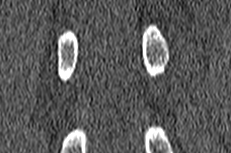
CT of the L2 vertebra, coronal slice.
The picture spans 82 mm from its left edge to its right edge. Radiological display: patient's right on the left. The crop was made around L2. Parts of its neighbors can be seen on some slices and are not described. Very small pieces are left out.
Findings: Of L2, the slice shows both pedicles. The interpedicular distance on this slice is about 23 mm.